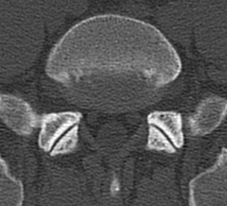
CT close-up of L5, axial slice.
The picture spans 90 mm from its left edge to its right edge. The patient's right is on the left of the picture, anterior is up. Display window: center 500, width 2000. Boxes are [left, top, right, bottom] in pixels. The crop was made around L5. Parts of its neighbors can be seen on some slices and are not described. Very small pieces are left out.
- Of L5, the slice shows the vertebral body, both inferior articular processes and the spinous process.
Vertebral body of L5: box [44, 13, 182, 91].
The right inferior articular process of L5 is at box [50, 126, 79, 157].
The left inferior articular process of L5 is at box [146, 125, 176, 154].
The spinous process of L5 is at box [109, 171, 121, 196].